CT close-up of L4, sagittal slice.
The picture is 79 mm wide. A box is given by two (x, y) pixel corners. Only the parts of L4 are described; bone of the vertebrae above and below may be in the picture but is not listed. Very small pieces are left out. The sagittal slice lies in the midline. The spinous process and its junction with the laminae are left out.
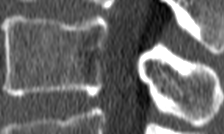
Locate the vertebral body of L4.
Box (0, 16)-(109, 98).
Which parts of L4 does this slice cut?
The vertebral body.
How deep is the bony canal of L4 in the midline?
Midline anteroposterior diameter of the bony canal: about 13 mm.